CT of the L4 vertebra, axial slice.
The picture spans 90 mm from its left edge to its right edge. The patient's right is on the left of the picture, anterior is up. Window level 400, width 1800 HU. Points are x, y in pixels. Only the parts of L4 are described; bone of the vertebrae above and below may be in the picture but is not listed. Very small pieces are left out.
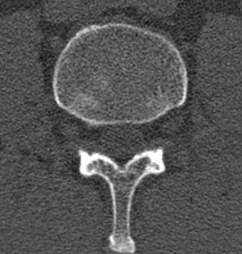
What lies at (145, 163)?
The left lamina of L4.
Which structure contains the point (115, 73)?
The vertebral body of L4.
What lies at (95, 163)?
The right lamina of L4.
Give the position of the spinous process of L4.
(120, 240).
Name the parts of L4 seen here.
The vertebral body, both laminae and the spinous process.